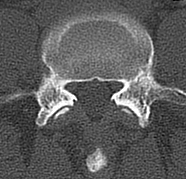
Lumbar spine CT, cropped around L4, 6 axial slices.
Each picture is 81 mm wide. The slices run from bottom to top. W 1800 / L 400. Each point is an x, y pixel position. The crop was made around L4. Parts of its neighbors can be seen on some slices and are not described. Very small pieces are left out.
Image 1, axial, parts of L4: right inferior articular process of L4 at (61, 113); spinous process of L4 at (95, 162).
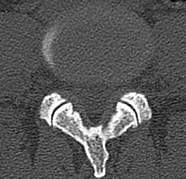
Image 2, axial, parts of L4: vertebral body of L4 at (47, 43); right lamina of L4 at (74, 127); left lamina of L4 at (116, 126); right inferior articular process of L4 at (61, 114); left inferior articular process of L4 at (127, 112); spinous process of L4 at (96, 151).
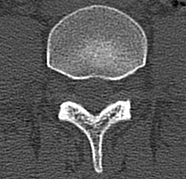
Image 3, axial, parts of L4: vertebral body of L4 at (98, 41); right lamina of L4 at (73, 112); left lamina of L4 at (121, 110); spinous process of L4 at (95, 140).
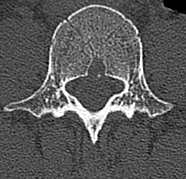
Image 4, axial, parts of L4: vertebral body of L4 at (97, 40); right pedicle of L4 at (53, 85); left pedicle of L4 at (137, 86); right transverse process of L4 at (29, 104); left transverse process of L4 at (159, 106); right lamina and pars region of L4 at (57, 106); left lamina and pars region of L4 at (127, 105); spinous process of L4 at (93, 134).
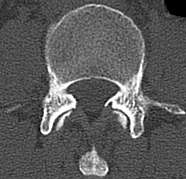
Image 5, axial, parts of L4: vertebral body of L4 at (94, 41); right pedicle of L4 at (56, 88); left pedicle of L4 at (133, 88); right transverse process of L4 at (14, 107); left transverse process of L4 at (175, 109); right superior articular process of L4 at (51, 111); left superior articular process of L4 at (133, 109); right lamina and pars region of L4 at (45, 100); left lamina and pars region of L4 at (142, 101).
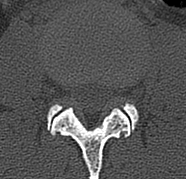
Image 6, axial, parts of L4: right superior articular process of L4 at (56, 107); left superior articular process of L4 at (129, 107).
- On image 4 the right pedicle is about 10 mm wide and the left pedicle about 10 mm.
- On image 4 the pedicles lie about 24 mm apart.
- Midline anteroposterior diameter of the bony canal: about 14 mm.
- The body is about 42 mm wide and 32 mm deep at mid-height.